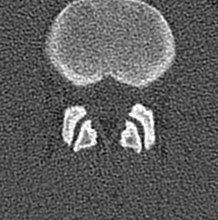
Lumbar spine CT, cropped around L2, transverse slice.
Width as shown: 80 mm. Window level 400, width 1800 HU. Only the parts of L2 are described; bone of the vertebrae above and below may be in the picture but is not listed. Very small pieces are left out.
- The slice cuts L2 through both laminae and both inferior articular processes.